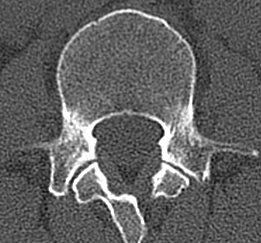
Lumbar spine CT, cropped around L4, transverse slice.
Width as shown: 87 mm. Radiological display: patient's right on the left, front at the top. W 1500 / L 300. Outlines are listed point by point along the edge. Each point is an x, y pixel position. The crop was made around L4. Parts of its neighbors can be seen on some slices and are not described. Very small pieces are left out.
- The slice cuts L4 through the vertebral body, both pedicles, both transverse processes, both superior articular processes and both laminae with the pars regions.
Position of the vertebral body of L4: outline 127,7 166,18 191,44 198,65 195,109 99,123 61,113 55,72 63,46 87,21.
The right pedicle of L4 is at outline 62,113 83,116 98,123 91,136 60,136 57,138 61,132.
Position of the left pedicle of L4: outline 189,110 194,110 195,124 202,134 200,139 190,136 163,135 162,128 153,120.
Position of the right transverse process of L4: outline 44,140 55,140 52,152 47,153 40,150 17,151 17,148 24,144.
Position of the left transverse process of L4: outline 201,135 242,143 259,154 253,157 235,153 219,153 209,158 200,146.
The right superior articular process of L4 is at outline 85,136 94,136 98,140 96,159 86,163 75,174 67,196 55,198 48,191 50,152 55,143.
Position of the left superior articular process of L4: outline 162,136 182,139 200,147 210,158 210,179 200,185 176,167 163,162 157,143.
Right lamina and pars region of L4: outline 59,136 63,137 64,136 83,136 83,138 74,138 63,143 55,143 55,139.
The left lamina and pars region of L4 is at outline 163,135 171,135 172,136 191,136 193,138 198,138 200,139 200,145 201,149 199,147 197,147 195,145 191,143 189,143 186,141 183,141 181,139 178,139 177,138 172,138 170,136.